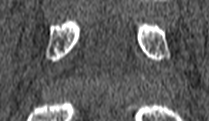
CT close-up of L4, coronal slice.
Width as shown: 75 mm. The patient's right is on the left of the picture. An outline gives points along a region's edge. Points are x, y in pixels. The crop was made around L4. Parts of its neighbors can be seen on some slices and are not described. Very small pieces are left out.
The slice cuts L4 through both pedicles. The interpedicular distance on this slice is about 23 mm.
The right pedicle of L4 is at outline 67,20 79,24 79,41 63,59 53,62 45,56 50,37 49,26 64,24.
Left pedicle of L4: outline 148,24 156,24 165,32 171,52 170,59 156,62 142,51 138,43 137,28 143,28.